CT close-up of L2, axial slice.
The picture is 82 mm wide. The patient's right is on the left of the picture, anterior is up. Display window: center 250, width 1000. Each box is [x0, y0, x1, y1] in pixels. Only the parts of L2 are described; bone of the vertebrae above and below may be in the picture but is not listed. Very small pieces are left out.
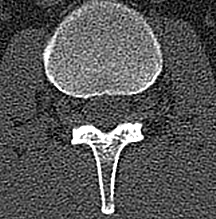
The vertebral body of L2 is at box [39, 0, 164, 99].
Right lamina of L2: box [70, 124, 106, 154].
Left lamina of L2: box [106, 122, 145, 154].
The spinous process of L2 is at box [93, 153, 120, 215].
- Of L2, the slice shows the vertebral body, both laminae and the spinous process.